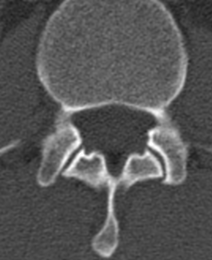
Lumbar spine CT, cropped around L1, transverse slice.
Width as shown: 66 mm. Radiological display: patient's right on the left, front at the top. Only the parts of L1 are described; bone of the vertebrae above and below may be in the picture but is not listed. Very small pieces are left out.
The slice cuts L1 through both laminae, both inferior articular processes and the spinous process.